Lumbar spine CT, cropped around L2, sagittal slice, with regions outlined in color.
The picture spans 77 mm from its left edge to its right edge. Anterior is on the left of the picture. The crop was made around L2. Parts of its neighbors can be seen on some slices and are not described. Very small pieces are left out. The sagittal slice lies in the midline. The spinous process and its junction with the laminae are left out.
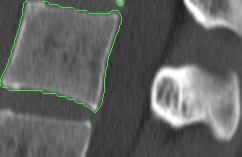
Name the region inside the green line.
The vertebral body of L2.